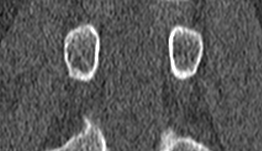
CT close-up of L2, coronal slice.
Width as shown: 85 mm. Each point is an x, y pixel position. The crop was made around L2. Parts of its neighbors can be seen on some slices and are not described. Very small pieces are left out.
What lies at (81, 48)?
The right pedicle of L2.
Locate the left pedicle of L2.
(185, 46).
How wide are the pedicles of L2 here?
Widths on this slice: right pedicle about 13 mm, left pedicle about 12 mm.